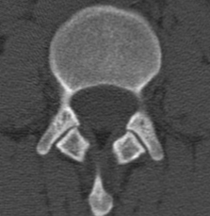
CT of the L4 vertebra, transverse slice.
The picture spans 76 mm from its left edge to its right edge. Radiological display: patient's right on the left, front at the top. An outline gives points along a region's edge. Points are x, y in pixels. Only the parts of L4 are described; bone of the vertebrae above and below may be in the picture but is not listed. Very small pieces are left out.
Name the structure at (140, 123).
The left superior articular process of L4.
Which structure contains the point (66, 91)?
The right pedicle of L4.
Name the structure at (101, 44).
The vertebral body of L4.
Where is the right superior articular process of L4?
Outline 71,108 78,114 79,125 68,129 52,145 46,155 39,155 36,151 37,145 50,121 60,112.